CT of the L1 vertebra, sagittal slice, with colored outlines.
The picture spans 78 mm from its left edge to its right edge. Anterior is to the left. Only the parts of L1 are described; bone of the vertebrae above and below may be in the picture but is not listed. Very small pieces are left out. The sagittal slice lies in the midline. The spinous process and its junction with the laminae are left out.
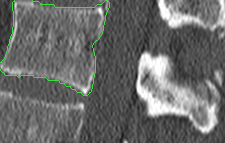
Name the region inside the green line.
The vertebral body of L1.